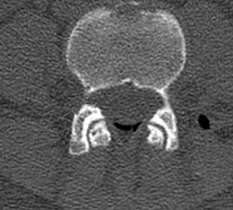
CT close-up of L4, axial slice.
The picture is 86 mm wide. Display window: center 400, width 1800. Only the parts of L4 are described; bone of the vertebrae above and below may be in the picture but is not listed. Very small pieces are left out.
- The slice cuts L4 through the vertebral body, both pedicles and both superior articular processes.